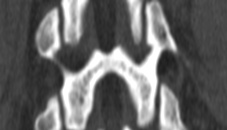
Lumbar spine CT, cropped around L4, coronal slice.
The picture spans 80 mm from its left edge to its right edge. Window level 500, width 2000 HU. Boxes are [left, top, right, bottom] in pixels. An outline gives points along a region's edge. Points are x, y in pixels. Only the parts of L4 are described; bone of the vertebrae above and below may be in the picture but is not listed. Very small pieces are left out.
- The slice cuts L4 through both superior articular processes, both laminae with the pars regions and both inferior articular processes.
Position of the right superior articular process of L4: box [35, 7, 62, 53].
Left superior articular process of L4: box [145, 0, 172, 45].
Position of the right lamina and pars region of L4: outline 58,48 61,48 57,57 58,60 72,71 79,70 93,49 103,50 105,53 109,52 109,73 97,85 94,107 89,117 76,95 72,92 60,92 63,80 58,64 41,59 37,51 47,53 49,50 57,50.
Left lamina and pars region of L4: outline 171,34 177,43 179,56 167,50 164,52 159,64 159,87 144,89 139,94 135,105 132,104 123,81 114,73 109,73 110,50 116,44 123,45 135,61 139,63 148,51 148,45 164,44 169,40.
Position of the right inferior articular process of L4: box [60, 92, 88, 129].
Position of the left inferior articular process of L4: box [134, 87, 159, 129].